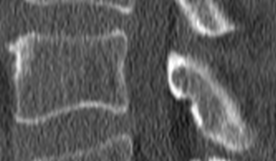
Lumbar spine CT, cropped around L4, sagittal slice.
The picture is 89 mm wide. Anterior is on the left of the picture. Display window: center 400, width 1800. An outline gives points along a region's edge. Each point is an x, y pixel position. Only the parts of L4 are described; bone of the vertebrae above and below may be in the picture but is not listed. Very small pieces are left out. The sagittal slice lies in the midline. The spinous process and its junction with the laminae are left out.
Of L4, the slice shows the vertebral body. Body height: about 30 mm anterior, 25 mm central, 29 mm posterior. The bony canal measures about 13 mm from front to back in the midline.
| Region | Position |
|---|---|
| vertebral body of L4 | outline 117,27 131,37 126,116 81,110 42,126 14,122 7,42 30,30 76,36 |